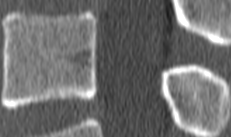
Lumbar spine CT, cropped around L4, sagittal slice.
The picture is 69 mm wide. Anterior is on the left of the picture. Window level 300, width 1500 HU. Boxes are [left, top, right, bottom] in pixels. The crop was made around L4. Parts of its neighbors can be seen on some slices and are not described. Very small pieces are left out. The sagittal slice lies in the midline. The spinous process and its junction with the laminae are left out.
Parts of L4 on this slice: the vertebral body. Body height: about 30 mm anterior, 25 mm central, 26 mm posterior. The bony canal measures about 20 mm from front to back in the midline.
{"vertebral body of L4": "box [0, 12, 98, 109]"}